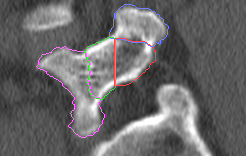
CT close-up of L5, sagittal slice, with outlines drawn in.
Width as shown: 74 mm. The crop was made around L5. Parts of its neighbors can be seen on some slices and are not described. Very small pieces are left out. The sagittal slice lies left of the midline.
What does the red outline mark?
The left lamina and pars region of L5.
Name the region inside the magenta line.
The vertebral body of L5.
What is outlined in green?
The left pedicle of L5.
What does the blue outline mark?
The left superior articular process of L5.